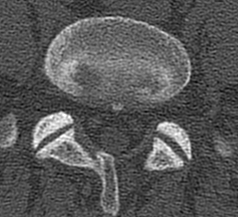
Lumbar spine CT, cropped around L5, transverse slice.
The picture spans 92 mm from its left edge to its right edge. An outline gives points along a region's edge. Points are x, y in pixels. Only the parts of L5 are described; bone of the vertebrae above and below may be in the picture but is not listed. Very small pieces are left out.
The vertebral body of L5 is at outline 89,16 128,16 161,27 191,54 192,81 158,104 96,102 61,92 43,74 43,46 63,25.
Right lamina of L5: outline 74,139 92,157 96,157 100,151 109,151 114,158 117,173 113,171 110,174 98,175 89,169 62,165.
Position of the left lamina of L5: outline 152,150 168,169 161,172 143,171 145,160.
Right inferior articular process of L5: outline 72,126 76,136 62,162 49,157 37,158 38,149.
Left inferior articular process of L5: outline 155,138 161,139 175,150 183,158 183,166 177,169 166,168 152,150.
Position of the spinous process of L5: outline 113,171 115,174 118,173 122,196 120,213 109,216 101,207 99,175 109,174.
Findings: Parts of L5 on this slice: the vertebral body, both laminae, both inferior articular processes and the spinous process.